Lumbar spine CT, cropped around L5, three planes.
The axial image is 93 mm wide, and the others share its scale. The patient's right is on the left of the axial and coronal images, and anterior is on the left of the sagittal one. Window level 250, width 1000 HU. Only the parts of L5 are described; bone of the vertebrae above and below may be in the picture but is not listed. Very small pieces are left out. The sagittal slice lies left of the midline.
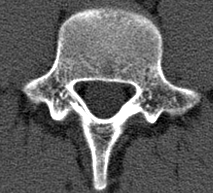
Image 1, axial, parts of L5: the vertebral body, both pedicles, both transverse processes, both laminae with the pars regions and the spinous process.
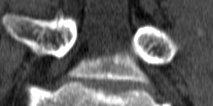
Image 2, coronal, parts of L5: the vertebral body, both pedicles, the right transverse process and the right superior articular process.
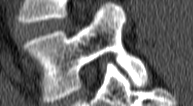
Image 3, sagittal, parts of L5: the vertebral body, the left pedicle, the left superior articular process, the left lamina and pars region and the left inferior articular process.
- Midline anteroposterior diameter of the bony canal: about 16 mm.